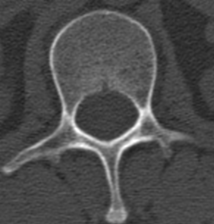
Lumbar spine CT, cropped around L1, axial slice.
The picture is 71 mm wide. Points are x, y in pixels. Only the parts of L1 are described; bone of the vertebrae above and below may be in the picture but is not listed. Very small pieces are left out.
The vertebral body of L1 is at (102, 51).
Position of the right pedicle of L1: (68, 110).
The left pedicle of L1 is at (145, 111).
Right transverse process of L1: (41, 149).
The left transverse process of L1 is at (178, 136).
The right lamina and pars region of L1 is at (66, 136).
Left lamina and pars region of L1: (142, 131).
The spinous process of L1 is at (117, 213).
- Of L1, the slice shows the vertebral body, both pedicles, both transverse processes, both laminae with the pars regions and the spinous process.
- On this slice the left pedicle is about 5 mm wide.